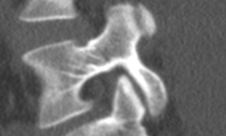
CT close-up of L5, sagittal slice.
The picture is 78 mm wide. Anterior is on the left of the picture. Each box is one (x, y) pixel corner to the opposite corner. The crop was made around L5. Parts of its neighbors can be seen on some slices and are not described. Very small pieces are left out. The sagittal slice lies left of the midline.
The slice cuts L5 through the vertebral body, the left pedicle, the left superior articular process, the left lamina and pars region and the left inferior articular process.
The vertebral body of L5 is at box (20, 40) to (94, 128).
Left pedicle of L5: box (78, 37) to (107, 85).
The left superior articular process of L5 is at box (97, 1) to (145, 51).
The left lamina and pars region of L5 is at box (101, 43) to (153, 73).
Left inferior articular process of L5: box (128, 71) to (169, 117).